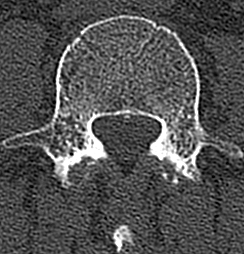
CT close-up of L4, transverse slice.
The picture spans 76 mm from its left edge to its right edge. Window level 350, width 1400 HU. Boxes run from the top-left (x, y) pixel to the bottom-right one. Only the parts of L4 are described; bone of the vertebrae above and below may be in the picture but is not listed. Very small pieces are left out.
- Parts of L4 on this slice: the vertebral body, both pedicles, both transverse processes, both superior articular processes and both laminae with the pars regions.
- On this slice the right pedicle is about 13 mm wide and the left pedicle about 13 mm.
- On this slice the pedicles lie about 21 mm apart.
The vertebral body of L4 is at box (54, 13) to (201, 120).
Position of the right pedicle of L4: box (45, 103) to (97, 134).
Position of the left pedicle of L4: box (157, 106) to (205, 138).
Position of the right transverse process of L4: box (0, 126) to (48, 149).
The left transverse process of L4 is at box (201, 131) to (243, 158).
Right superior articular process of L4: box (53, 151) to (80, 188).
Left superior articular process of L4: box (169, 149) to (202, 184).
Position of the right lamina and pars region of L4: box (44, 132) to (108, 165).
Position of the left lamina and pars region of L4: box (148, 134) to (202, 161).